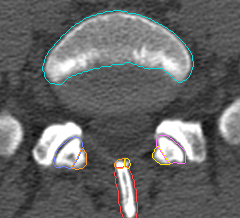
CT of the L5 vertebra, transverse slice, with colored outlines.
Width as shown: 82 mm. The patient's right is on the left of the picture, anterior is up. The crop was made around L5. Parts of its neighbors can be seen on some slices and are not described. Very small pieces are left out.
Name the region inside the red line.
The spinous process of L5.
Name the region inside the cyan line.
The vertebral body of L5.
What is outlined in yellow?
The left lamina of L5.
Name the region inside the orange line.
The right lamina of L5.
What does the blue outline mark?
The right inferior articular process of L5.
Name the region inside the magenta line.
The left inferior articular process of L5.